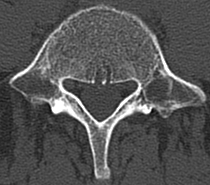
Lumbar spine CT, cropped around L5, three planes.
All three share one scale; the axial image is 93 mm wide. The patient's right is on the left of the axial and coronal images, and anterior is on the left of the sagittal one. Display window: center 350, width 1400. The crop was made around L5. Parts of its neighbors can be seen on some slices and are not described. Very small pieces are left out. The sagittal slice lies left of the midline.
Image 1, axial, parts of L5: the vertebral body, both pedicles, both transverse processes, both laminae with the pars regions and the spinous process.
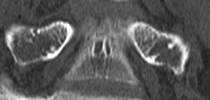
Image 2, coronal, parts of L5: the vertebral body, both pedicles and both transverse processes.
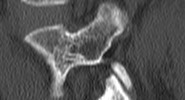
Image 3, sagittal, parts of L5: the vertebral body, the left pedicle, the left superior articular process, the left lamina and pars region and the left inferior articular process.
Midline anteroposterior diameter of the bony canal: about 15 mm.